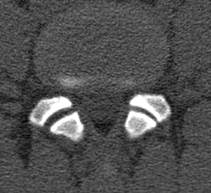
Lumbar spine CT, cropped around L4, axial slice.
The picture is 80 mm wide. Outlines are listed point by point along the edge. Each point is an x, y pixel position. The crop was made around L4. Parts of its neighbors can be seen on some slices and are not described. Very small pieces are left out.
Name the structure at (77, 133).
The right lamina of L4.
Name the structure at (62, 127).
The right inferior articular process of L4.
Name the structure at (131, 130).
The left lamina of L4.
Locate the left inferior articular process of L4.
Outline (130, 110) (146, 113) (157, 121) (157, 127) (140, 135) (128, 116).